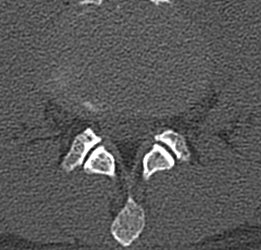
Lumbar spine CT, cropped around L3, axial slice.
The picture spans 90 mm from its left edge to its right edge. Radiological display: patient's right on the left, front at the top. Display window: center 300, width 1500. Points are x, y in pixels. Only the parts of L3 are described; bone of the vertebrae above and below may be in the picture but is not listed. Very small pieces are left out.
- Of L3, the slice shows both laminae, both inferior articular processes and the spinous process.
Right lamina of L3: (108, 168).
Left lamina of L3: (150, 166).
The right inferior articular process of L3 is at (93, 164).
The left inferior articular process of L3 is at (163, 156).
Spinous process of L3: (127, 226).